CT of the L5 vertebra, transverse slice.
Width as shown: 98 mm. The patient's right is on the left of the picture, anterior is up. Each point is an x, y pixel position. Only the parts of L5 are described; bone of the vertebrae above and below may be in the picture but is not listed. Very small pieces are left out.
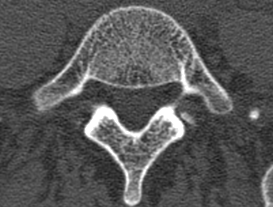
Parts of L5 on this slice: the vertebral body, both pedicles, both transverse processes, both laminae with the pars regions and the spinous process.
The vertebral body of L5 is at (135, 47).
Right pedicle of L5: (68, 84).
Position of the left pedicle of L5: (205, 85).
Right transverse process of L5: (40, 97).
Position of the left transverse process of L5: (227, 104).
Position of the right lamina and pars region of L5: (103, 127).
Left lamina and pars region of L5: (161, 130).
Spinous process of L5: (133, 164).